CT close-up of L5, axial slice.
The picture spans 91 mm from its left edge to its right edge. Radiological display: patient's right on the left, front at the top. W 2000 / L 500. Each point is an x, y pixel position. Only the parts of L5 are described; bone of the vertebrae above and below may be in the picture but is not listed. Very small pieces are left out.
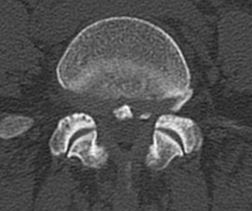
Position of the vertebral body of L5: (114, 56).
The right lamina of L5 is at (95, 158).
Left lamina of L5: (156, 159).
Position of the right inferior articular process of L5: (81, 146).
Position of the left inferior articular process of L5: (171, 147).
Position of the spinous process of L5: (128, 170).
Findings: Parts of L5 on this slice: the vertebral body, both laminae, both inferior articular processes and the spinous process.